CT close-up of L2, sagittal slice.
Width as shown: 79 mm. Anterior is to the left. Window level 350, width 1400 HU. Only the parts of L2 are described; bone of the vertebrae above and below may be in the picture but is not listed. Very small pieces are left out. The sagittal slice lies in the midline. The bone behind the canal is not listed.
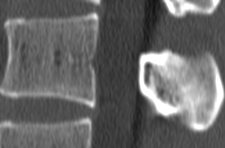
Of L2, the slice shows the vertebral body. Body height: about 28 mm anterior, 26 mm central, 33 mm posterior. The bony canal measures about 15 mm from front to back in the midline.